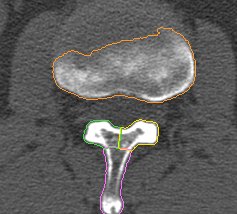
CT close-up of L2, axial slice, with outlines drawn in.
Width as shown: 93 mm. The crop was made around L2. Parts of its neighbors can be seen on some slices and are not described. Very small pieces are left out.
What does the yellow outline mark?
The left lamina of L2.
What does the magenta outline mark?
The spinous process of L2.
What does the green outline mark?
The right lamina of L2.
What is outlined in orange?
The vertebral body of L2.